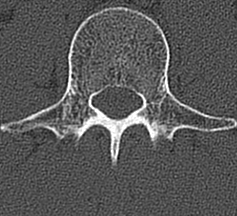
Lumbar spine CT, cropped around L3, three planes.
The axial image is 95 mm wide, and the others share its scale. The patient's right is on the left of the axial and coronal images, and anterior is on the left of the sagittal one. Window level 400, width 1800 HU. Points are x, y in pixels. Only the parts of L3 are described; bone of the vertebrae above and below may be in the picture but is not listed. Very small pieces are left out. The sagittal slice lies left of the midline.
Image 1, axial, parts of L3: vertebral body of L3 at (115, 47); right pedicle of L3 at (69, 99); left pedicle of L3 at (165, 100); right transverse process of L3 at (45, 118); left transverse process of L3 at (188, 117); left superior articular process of L3 at (155, 137); right lamina and pars region of L3 at (69, 121); left lamina and pars region of L3 at (162, 120); spinous process of L3 at (115, 142).
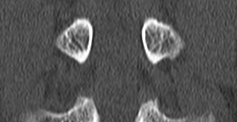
Image 2, coronal, parts of L3: right pedicle of L3 at (76, 40); left pedicle of L3 at (159, 40).
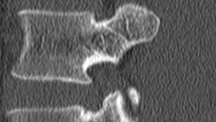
Image 3, sagittal, parts of L3: vertebral body of L3 at (57, 45); left pedicle of L3 at (101, 48); left superior articular process of L3 at (139, 24); left lamina and pars region of L3 at (118, 44); left inferior articular process of L3 at (134, 96).
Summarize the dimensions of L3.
On image 1 the right pedicle is about 11 mm wide and the left pedicle about 13 mm. The interpedicular distance on image 1 is about 20 mm. The bony canal measures about 12 mm from front to back in the midline.